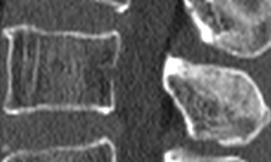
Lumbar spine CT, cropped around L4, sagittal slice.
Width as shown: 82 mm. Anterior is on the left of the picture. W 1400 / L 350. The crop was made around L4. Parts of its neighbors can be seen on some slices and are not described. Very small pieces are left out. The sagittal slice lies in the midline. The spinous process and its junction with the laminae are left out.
Of L4, the slice shows the vertebral body. Body height: about 28 mm anterior, 24 mm central, 26 mm posterior. Midline anteroposterior diameter of the bony canal: about 13 mm.